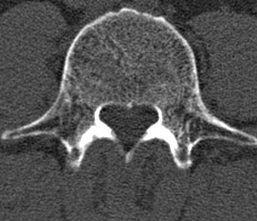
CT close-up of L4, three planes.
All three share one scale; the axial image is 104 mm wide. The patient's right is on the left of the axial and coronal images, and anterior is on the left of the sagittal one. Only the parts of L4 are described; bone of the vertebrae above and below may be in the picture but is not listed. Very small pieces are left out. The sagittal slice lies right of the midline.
Image 1, axial, parts of L4: the vertebral body, both pedicles, both transverse processes, both superior articular processes, both laminae with the pars regions and the spinous process.
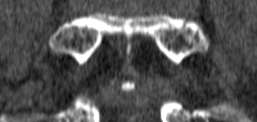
Image 2, coronal, parts of L4: the vertebral body and both pedicles.
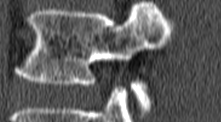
Image 3, sagittal, parts of L4: the vertebral body, the right pedicle, the right superior articular process, the right lamina and pars region and the right inferior articular process.
Summary: On image 1 the right pedicle is about 19 mm wide.